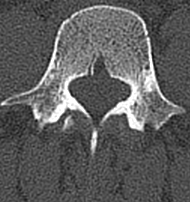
Lumbar spine CT, cropped around L4, three planes.
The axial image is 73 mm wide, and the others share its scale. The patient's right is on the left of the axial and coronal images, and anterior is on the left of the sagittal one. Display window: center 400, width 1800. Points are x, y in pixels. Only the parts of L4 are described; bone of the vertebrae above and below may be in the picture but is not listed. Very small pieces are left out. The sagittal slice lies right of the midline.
Image 1, axial, parts of L4: vertebral body of L4 at (105, 38); right pedicle of L4 at (54, 82); left pedicle of L4 at (145, 87); right transverse process of L4 at (27, 97); left transverse process of L4 at (167, 108); right lamina and pars region of L4 at (50, 108); left lamina and pars region of L4 at (138, 114); spinous process of L4 at (94, 140).
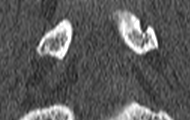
Image 2, coronal, parts of L4: vertebral body of L4 at (122, 18); right pedicle of L4 at (56, 42); left pedicle of L4 at (140, 40).
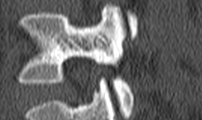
Image 3, sagittal, parts of L4: vertebral body of L4 at (51, 31); right pedicle of L4 at (82, 42); right superior articular process of L4 at (111, 28); right lamina and pars region of L4 at (106, 53); right inferior articular process of L4 at (125, 96).
On image 1 the right pedicle is about 11 mm wide and the left pedicle about 11 mm. The interpedicular distance on image 1 is about 23 mm.